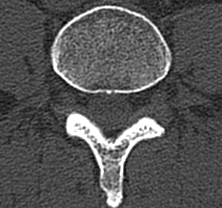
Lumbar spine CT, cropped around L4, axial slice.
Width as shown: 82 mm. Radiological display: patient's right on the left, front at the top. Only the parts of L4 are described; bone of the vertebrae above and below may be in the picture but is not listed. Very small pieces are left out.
Of L4, the slice shows the vertebral body, both laminae and the spinous process.